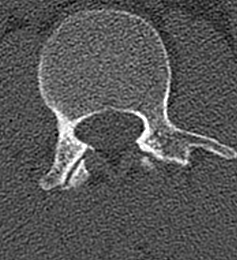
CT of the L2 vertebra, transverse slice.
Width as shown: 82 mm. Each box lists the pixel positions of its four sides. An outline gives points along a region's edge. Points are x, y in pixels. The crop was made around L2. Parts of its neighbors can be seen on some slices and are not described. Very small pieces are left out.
The vertebral body of L2 is at box left=35, top=8, right=172, bottom=120.
The right pedicle of L2 is at box left=49, top=106, right=85, bottom=142.
The left pedicle of L2 is at box left=138, top=106, right=179, bottom=133.
Position of the left transverse process of L2: outline (179, 128) (224, 142) (236, 149) (236, 157) (228, 160) (204, 149) (195, 149) (191, 153) (177, 130).
The right superior articular process of L2 is at box left=38, top=140, right=87, bottom=191.
Position of the left superior articular process of L2: outline (144, 132) (159, 136) (169, 154) (181, 157) (188, 165) (184, 168) (170, 162) (157, 160) (145, 152) (136, 140).
Right lamina and pars region of L2: outline (73, 139) (80, 139) (79, 141) (73, 141) (65, 145) (57, 154) (56, 159) (54, 161) (53, 162) (53, 157) (54, 156) (54, 147) (56, 145) (56, 143) (57, 142) (71, 141).
Left lamina and pars region of L2: outline (174, 131) (181, 133) (191, 152) (189, 164) (180, 157) (168, 154) (161, 139) (156, 135) (149, 133).
Of L2, the slice shows the vertebral body, both pedicles, the left transverse process, both superior articular processes and both laminae with the pars regions.